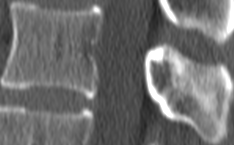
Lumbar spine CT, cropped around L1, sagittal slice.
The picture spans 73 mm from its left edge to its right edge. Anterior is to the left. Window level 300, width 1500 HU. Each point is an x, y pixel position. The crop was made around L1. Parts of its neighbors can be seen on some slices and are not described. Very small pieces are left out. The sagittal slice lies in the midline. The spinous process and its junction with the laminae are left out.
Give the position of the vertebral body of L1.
(49, 48).
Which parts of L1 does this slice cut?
The vertebral body.